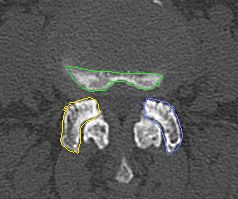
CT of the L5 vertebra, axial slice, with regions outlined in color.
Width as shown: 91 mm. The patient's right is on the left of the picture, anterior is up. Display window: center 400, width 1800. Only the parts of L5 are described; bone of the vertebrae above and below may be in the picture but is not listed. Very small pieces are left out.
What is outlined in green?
The vertebral body of L5.
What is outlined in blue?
The left superior articular process of L5.
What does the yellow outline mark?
The right superior articular process of L5.